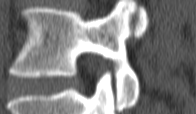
Lumbar spine CT, cropped around L3, sagittal slice.
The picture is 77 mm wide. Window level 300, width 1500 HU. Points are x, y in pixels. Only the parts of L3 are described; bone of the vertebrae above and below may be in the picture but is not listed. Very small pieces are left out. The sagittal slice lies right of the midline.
The vertebral body of L3 is at (50, 49).
Right pedicle of L3: (90, 33).
Position of the right superior articular process of L3: (119, 22).
The right lamina and pars region of L3 is at (114, 48).
Position of the right inferior articular process of L3: (127, 87).
Of L3, the slice shows the vertebral body, the right pedicle, the right superior articular process, the right lamina and pars region and the right inferior articular process.